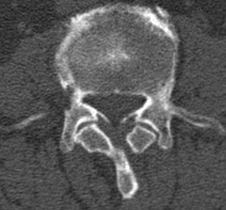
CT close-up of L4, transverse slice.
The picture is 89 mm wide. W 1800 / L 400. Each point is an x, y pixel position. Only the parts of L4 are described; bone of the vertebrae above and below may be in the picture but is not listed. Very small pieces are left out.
- Of L4, the slice shows the vertebral body, both pedicles, both transverse processes and both superior articular processes.
Position of the vertebral body of L4: (116, 47).
Position of the right pedicle of L4: (76, 96).
Left pedicle of L4: (162, 98).
Position of the right transverse process of L4: (26, 121).
Left transverse process of L4: (197, 120).
The right superior articular process of L4 is at (74, 116).
Position of the left superior articular process of L4: (148, 114).